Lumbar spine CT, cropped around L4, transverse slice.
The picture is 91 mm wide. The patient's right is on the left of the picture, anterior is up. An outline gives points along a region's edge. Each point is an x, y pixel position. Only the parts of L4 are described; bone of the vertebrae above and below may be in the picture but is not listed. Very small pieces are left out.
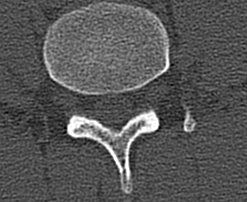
Parts of L4 on this slice: the vertebral body, both laminae and the spinous process.
Position of the vertebral body of L4: outline 98,0 154,11 171,38 171,72 118,96 83,97 52,83 41,59 46,27 64,11.
Right lamina of L4: outline 72,115 94,118 116,131 119,130 119,146 102,146 90,139 70,137 66,133 66,125.
Position of the left lamina of L4: outline 150,109 154,109 160,118 159,129 154,133 140,136 132,144 119,145 119,130 122,126 133,116.
Position of the spinous process of L4: outline 127,144 132,144 130,162 133,191 130,194 121,190 118,171 104,146.